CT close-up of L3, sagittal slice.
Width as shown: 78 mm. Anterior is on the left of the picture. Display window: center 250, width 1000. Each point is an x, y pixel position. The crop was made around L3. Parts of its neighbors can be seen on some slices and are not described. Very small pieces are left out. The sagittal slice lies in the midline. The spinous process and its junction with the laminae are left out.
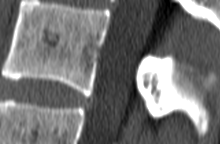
The slice cuts L3 through the vertebral body. The body is about 29 mm high at the front, 27 mm centrally and 32 mm at the back. Midline anteroposterior diameter of the bony canal: about 15 mm.
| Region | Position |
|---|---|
| vertebral body of L3 | (54, 42) |